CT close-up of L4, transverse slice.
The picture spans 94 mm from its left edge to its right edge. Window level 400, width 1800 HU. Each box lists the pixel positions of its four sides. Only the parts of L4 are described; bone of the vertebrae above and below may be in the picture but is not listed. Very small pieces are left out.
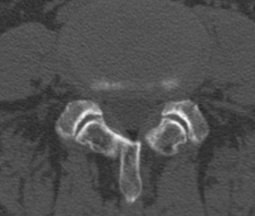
The slice cuts L4 through both laminae, both inferior articular processes and the spinous process.
Position of the right lamina of L4: box left=90, top=124, right=132, bottom=160.
The left lamina of L4 appears in 2 pieces: box left=130, top=140, right=142, bottom=157; box left=145, top=126, right=178, bottom=157.
The right inferior articular process of L4 is at box left=75, top=118, right=106, bottom=148.
Left inferior articular process of L4: box left=158, top=119, right=187, bottom=151.
Position of the spinous process of L4: box left=117, top=157, right=142, bottom=204.